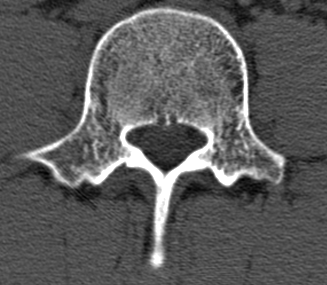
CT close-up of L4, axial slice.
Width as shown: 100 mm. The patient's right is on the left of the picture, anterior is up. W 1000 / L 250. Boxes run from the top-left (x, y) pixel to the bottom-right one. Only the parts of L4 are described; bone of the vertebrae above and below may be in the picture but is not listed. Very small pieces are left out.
The vertebral body of L4 is at box (82, 6) to (251, 128).
Position of the right pedicle of L4: box (63, 108) to (145, 149).
The left pedicle of L4 is at box (192, 109) to (274, 151).
Position of the right transverse process of L4: box (16, 139) to (68, 171).
Position of the left transverse process of L4: box (267, 151) to (289, 173).
Right superior articular process of L4: box (84, 175) to (104, 187).
Right lamina and pars region of L4: box (50, 145) to (163, 195).
Position of the left lamina and pars region of L4: box (162, 146) to (284, 198).
Spinous process of L4: box (146, 191) to (173, 271).
Findings: The slice cuts L4 through the vertebral body, both pedicles, both transverse processes, the right superior articular process, both laminae with the pars regions and the spinous process. Widths on this slice: right pedicle about 15 mm, left pedicle about 15 mm.